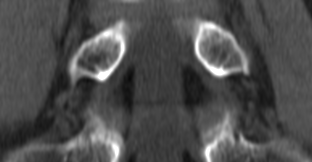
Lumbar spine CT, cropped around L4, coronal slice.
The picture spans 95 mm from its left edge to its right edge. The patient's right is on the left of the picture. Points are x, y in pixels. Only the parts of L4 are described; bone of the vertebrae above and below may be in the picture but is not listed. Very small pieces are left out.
Vertebral body of L4, in 2 parts: (126, 28); (192, 26).
Right pedicle of L4: (96, 59).
Position of the left pedicle of L4: (218, 51).
The slice cuts L4 through the vertebral body and both pedicles. Widths on this slice: right pedicle about 14 mm, left pedicle about 14 mm. On this slice the pedicles lie about 22 mm apart.